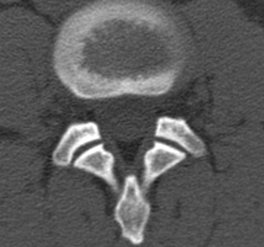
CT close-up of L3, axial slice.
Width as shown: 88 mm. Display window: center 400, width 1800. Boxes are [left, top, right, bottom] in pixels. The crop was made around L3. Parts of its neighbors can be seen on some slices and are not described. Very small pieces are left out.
Parts of L3 on this slice: both laminae, both inferior articular processes and the spinous process.
The right lamina of L3 is at box [89, 150, 116, 182].
The left lamina of L3 is at box [142, 147, 168, 182].
The right inferior articular process of L3 is at box [73, 143, 105, 172].
Left inferior articular process of L3: box [152, 141, 186, 170].
Spinous process of L3: box [107, 179, 153, 245].